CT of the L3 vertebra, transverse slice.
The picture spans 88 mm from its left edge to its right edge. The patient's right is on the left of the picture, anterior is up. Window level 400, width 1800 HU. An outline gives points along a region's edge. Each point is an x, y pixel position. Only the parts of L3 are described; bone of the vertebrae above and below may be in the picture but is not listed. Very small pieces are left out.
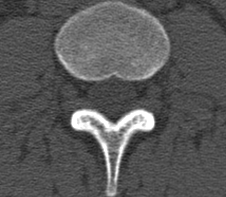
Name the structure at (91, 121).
The right lamina of L3.
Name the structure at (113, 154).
The spinous process of L3.
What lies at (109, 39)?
The vertebral body of L3.
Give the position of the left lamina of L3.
Outline 137,108 153,112 155,128 148,133 136,133 127,144 112,145 112,122.